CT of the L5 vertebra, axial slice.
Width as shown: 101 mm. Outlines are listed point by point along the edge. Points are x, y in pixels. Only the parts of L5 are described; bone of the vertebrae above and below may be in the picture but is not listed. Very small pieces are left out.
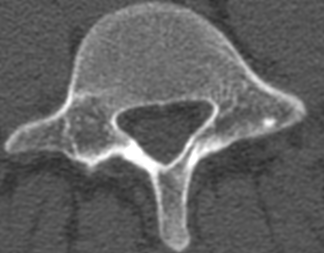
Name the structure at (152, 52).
The vertebral body of L5.
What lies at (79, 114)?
The right pedicle of L5.
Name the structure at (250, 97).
The left pedicle of L5.
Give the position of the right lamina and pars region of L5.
Outline 120,126 130,130 159,162 168,166 168,186 151,188 149,176 142,169 120,158 84,165 77,158 47,152 55,136.